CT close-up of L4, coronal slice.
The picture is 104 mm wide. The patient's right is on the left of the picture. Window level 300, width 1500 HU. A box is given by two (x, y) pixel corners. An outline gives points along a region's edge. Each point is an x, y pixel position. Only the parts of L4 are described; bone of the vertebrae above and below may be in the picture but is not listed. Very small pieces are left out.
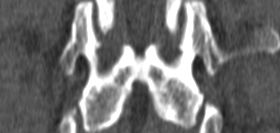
The left transverse process of L4 is at box (230, 24)-(279, 56).
Right superior articular process of L4: box (70, 0)-(101, 49).
Position of the left superior articular process of L4: box (180, 0)-(211, 50).
The right lamina and pars region of L4 is at box (58, 36)-(138, 126).
The left lamina and pars region of L4 is at outline (211, 29) (218, 44) (230, 51) (231, 60) (215, 75) (209, 75) (197, 56) (194, 62) (194, 74) (203, 96) (190, 92) (182, 94) (175, 122) (163, 121) (154, 112) (147, 87) (138, 81) (138, 55) (153, 42) (159, 44) (163, 59) (170, 63) (178, 55) (179, 42) (190, 48) (201, 49) (208, 42).
Right inferior articular process of L4: box (78, 92)-(108, 132).
Left inferior articular process of L4: box (174, 92)-(204, 129).
- The slice cuts L4 through the left transverse process, both superior articular processes, both laminae with the pars regions and both inferior articular processes.